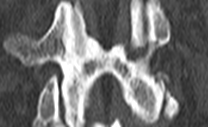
CT close-up of L4, coronal slice.
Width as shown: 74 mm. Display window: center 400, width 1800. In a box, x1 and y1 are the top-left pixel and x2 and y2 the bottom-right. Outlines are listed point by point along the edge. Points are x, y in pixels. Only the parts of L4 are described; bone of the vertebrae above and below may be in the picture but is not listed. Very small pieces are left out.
- Of L4, the slice shows the right transverse process, both superior articular processes, both laminae with the pars regions and both inferior articular processes.
Position of the right transverse process of L4: box x1=3 y1=33 x2=42 y2=64.
Position of the right superior articular process of L4: box x1=48 y1=0 x2=86 y2=44.
The left superior articular process of L4 is at box x1=145 y1=0 x2=171 y2=45.
Right lamina and pars region of L4: outline 48,31 49,38 59,44 78,44 86,33 107,50 107,73 92,87 86,110 79,91 62,77 56,63 50,61 41,66 28,65.
The left lamina and pars region of L4 is at box x1=107 y1=44 x2=163 y2=111.
Right inferior articular process of L4: box x1=60 y1=77 x2=85 y2=126.
Left inferior articular process of L4: box x1=132 y1=78 x2=166 y2=124.